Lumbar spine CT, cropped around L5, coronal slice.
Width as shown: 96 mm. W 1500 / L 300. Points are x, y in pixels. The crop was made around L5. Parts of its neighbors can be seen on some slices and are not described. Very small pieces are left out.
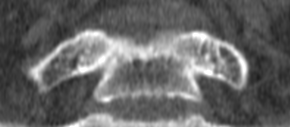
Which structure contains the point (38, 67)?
The right transverse process of L5.
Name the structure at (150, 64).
The vertebral body of L5.
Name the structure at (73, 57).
The right pedicle of L5.
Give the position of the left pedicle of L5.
(220, 60).
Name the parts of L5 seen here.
The vertebral body, both pedicles and both transverse processes.